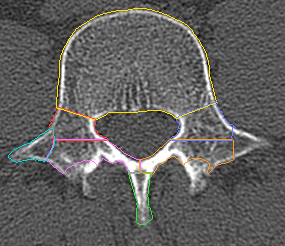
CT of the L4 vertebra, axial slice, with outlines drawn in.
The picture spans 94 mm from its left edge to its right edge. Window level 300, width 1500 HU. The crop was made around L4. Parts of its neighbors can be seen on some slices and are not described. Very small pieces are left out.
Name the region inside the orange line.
The left lamina and pars region of L4.
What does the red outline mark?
The right pedicle of L4.
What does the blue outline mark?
The left pedicle of L4.
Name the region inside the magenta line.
The right lamina and pars region of L4.
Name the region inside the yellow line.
The vertebral body of L4.
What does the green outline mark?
The spinous process of L4.
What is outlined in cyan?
The right transverse process of L4.